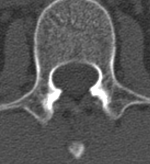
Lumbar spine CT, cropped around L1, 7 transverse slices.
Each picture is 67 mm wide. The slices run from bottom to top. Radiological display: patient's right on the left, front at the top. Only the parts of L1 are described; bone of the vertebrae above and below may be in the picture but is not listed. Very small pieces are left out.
Image 1, axial, parts of L1: the spinous process.
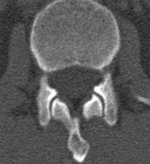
Image 2, axial, parts of L1: both laminae, both inferior articular processes and the spinous process.
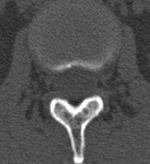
Image 3, axial, parts of L1: the vertebral body, both laminae and the spinous process.
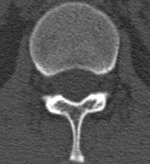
Image 4, axial, parts of L1: the vertebral body, both laminae and the spinous process.
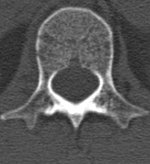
Image 5, axial, parts of L1: the vertebral body, both pedicles, both transverse processes, both laminae with the pars regions and the spinous process.
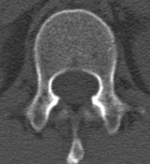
Image 6, axial, parts of L1: the vertebral body, both pedicles, both superior articular processes and both laminae with the pars regions.
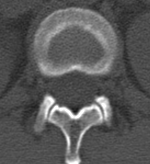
Image 7, axial, parts of L1: the vertebral body and both superior articular processes.
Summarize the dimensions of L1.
Width of the left pedicle on image 6: about 7 mm. Midline anteroposterior diameter of the bony canal: about 16 mm. The vertebral body measures about 35 mm across at its waist and 26 mm from front to back.